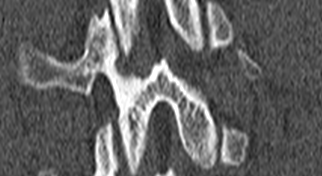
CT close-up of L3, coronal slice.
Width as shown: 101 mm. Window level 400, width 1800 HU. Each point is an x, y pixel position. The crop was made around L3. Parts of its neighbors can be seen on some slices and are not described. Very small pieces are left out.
The slice cuts L3 through the right transverse process, both superior articular processes, both laminae with the pars regions and both inferior articular processes.
{"right transverse process of L3": "(34, 68)", "right superior articular process of L3": "(100, 35)", "left superior articular process of L3": "(221, 30)", "right lamina and pars region of L3": "(136, 97)", "left lamina and pars region of L3": "(188, 103)", "right inferior articular process of L3": "(132, 150)", "left inferior articular process of L3": "(203, 152)"}